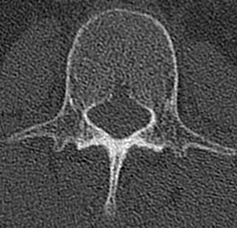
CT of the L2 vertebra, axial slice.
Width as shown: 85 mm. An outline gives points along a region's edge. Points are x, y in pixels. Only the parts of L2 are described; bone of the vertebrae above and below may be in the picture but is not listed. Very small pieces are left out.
The slice cuts L2 through the vertebral body, both pedicles, both transverse processes, both laminae with the pars regions and the spinous process. Widths on this slice: right pedicle about 11 mm, left pedicle about 10 mm.
Position of the vertebral body of L2: outline (107, 6) (149, 12) (168, 29) (179, 58) (178, 102) (145, 111) (121, 102) (93, 109) (63, 99) (73, 37) (90, 15).
Position of the right pedicle of L2: outline (64, 99) (93, 107) (89, 114) (92, 122) (56, 121) (53, 123) (52, 118).
Left pedicle of L2: outline (175, 102) (186, 128) (146, 126) (150, 118) (148, 109).
The right transverse process of L2 is at outline (49, 119) (52, 119) (53, 126) (49, 137) (35, 137) (22, 142) (6, 141) (14, 133).
The left transverse process of L2 is at outline (187, 126) (216, 143) (234, 148) (236, 154) (221, 155) (192, 147) (187, 138).
The right lamina and pars region of L2 is at outline (55, 121) (93, 122) (105, 129) (117, 138) (116, 157) (108, 157) (95, 146) (81, 151) (70, 146) (57, 153) (49, 137).
Left lamina and pars region of L2: outline (145, 126) (186, 128) (187, 137) (192, 147) (183, 157) (177, 157) (168, 149) (157, 153) (140, 148) (134, 148) (126, 158) (116, 157) (117, 138) (126, 136).
Spinous process of L2: outline (109, 157) (125, 158) (116, 196) (117, 210) (113, 218) (103, 214) (108, 187).